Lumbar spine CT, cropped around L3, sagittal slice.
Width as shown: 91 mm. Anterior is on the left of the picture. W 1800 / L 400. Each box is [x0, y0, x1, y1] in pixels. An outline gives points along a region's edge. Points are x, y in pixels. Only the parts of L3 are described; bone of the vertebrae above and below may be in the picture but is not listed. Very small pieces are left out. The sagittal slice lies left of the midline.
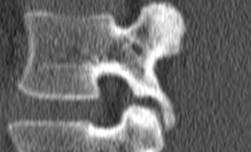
{"vertebral body of L3": "box [16, 8, 116, 101]", "left pedicle of L3": "box [104, 23, 133, 82]", "left superior articular process of L3": "box [134, 2, 186, 57]", "left lamina and pars region of L3": "outline 134,23 142,47 151,54 166,55 157,64 157,75 163,90 174,106 177,115 176,121 170,112 161,109 152,99 133,95 127,84 131,71 131,43 133,38 131,26", "left inferior articular process of L3": "box [162, 109, 176, 132]"}
Parts of L3 on this slice: the vertebral body, the left pedicle, the left superior articular process, the left lamina and pars region and the left inferior articular process.